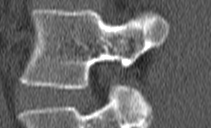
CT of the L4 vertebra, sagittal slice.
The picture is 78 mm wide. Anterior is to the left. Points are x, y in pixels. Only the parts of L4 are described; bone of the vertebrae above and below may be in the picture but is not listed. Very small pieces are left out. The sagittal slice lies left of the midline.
Of L4, the slice shows the vertebral body, the left pedicle, the left superior articular process and the left lamina and pars region.
Position of the vertebral body of L4: (64, 52).
The left pedicle of L4 is at (107, 47).
Position of the left superior articular process of L4: (150, 30).
Left lamina and pars region of L4: (129, 51).